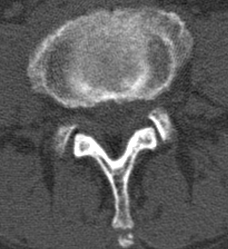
CT of the L4 vertebra, transverse slice.
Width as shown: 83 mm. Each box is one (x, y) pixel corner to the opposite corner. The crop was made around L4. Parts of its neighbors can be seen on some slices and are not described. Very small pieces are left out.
The vertebral body of L4 is at box (25, 8) to (195, 109).
Position of the right lamina of L4: box (72, 132) to (118, 178).
Left lamina of L4: box (117, 128) to (156, 176).
Left inferior articular process of L4: box (146, 126) to (159, 147).
Spinous process of L4: box (108, 175) to (135, 248).
Parts of L4 on this slice: the vertebral body, both laminae, the left inferior articular process and the spinous process.